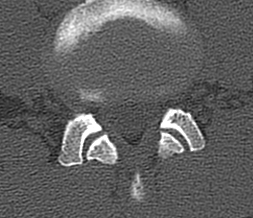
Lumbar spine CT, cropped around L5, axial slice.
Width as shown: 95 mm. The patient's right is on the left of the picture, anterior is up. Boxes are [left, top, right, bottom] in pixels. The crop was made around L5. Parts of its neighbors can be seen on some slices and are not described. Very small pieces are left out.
Parts of L5 on this slice: the vertebral body and both superior articular processes.
The vertebral body of L5 appears in 2 pieces: box [78, 87, 107, 103]; box [160, 83, 171, 97].
The right superior articular process of L5 is at box [57, 112, 103, 167].
The left superior articular process of L5 is at box [160, 107, 206, 153].